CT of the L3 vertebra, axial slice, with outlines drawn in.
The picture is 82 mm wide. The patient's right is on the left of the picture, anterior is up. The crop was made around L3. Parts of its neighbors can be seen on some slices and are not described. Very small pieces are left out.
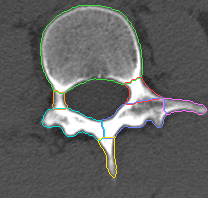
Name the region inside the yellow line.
The spinous process of L3.
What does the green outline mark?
The vertebral body of L3.
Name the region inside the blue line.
The left lamina and pars region of L3.
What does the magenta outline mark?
The left transverse process of L3.
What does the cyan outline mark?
The right lamina and pars region of L3.
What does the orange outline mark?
The right pedicle of L3.
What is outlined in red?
The left pedicle of L3.